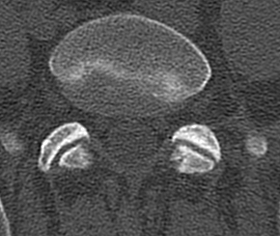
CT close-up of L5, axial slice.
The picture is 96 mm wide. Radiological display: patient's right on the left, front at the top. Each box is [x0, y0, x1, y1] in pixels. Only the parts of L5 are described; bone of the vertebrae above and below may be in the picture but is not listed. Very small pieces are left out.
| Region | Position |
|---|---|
| vertebral body of L5 | box [48, 13, 212, 105] |
| right inferior articular process of L5 | box [59, 143, 90, 168] |
| left inferior articular process of L5 | box [173, 146, 213, 174] |
The slice cuts L5 through the vertebral body and both inferior articular processes.